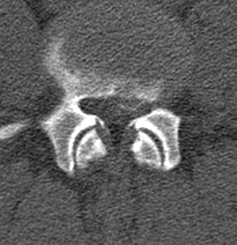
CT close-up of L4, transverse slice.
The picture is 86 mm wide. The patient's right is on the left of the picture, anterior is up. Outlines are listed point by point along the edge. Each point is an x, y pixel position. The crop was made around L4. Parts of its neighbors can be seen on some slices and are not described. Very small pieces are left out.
The slice cuts L4 through both laminae and both inferior articular processes.
Position of the right lamina of L4: outline (98, 137) (107, 146) (107, 156) (100, 162) (91, 163) (90, 167) (86, 168).
The left lamina of L4 is at outline (136, 139) (136, 142) (141, 152) (143, 159) (153, 169) (155, 169) (156, 171) (155, 172) (150, 172) (145, 167) (139, 166) (134, 161) (133, 155) (130, 152) (129, 147) (131, 143).
The right inferior articular process of L4 is at outline (92, 129) (96, 130) (98, 138) (90, 160) (86, 168) (76, 167) (71, 175) (67, 172) (74, 162) (74, 151) (78, 142) (86, 132).
Position of the left inferior articular process of L4: outline (139, 132) (149, 134) (156, 141) (161, 151) (165, 170) (156, 171) (143, 160) (136, 143).